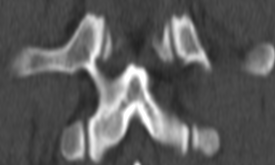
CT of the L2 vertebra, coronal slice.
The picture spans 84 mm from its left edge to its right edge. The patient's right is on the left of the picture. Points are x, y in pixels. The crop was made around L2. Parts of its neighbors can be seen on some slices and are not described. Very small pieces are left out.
The slice cuts L2 through both transverse processes, both superior articular processes, both laminae with the pars regions and both inferior articular processes.
Right transverse process of L2: (32, 60).
Left transverse process of L2: (260, 61).
Right superior articular process of L2: (89, 36).
Left superior articular process of L2: (186, 39).
Right lamina and pars region of L2: (116, 107).
Left lamina and pars region of L2, in 2 parts: (159, 122); (203, 60).
The right inferior articular process of L2 is at (97, 143).
Position of the left inferior articular process of L2: (179, 138).